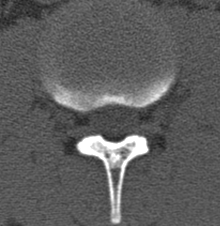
Lumbar spine CT, cropped around L2, transverse slice.
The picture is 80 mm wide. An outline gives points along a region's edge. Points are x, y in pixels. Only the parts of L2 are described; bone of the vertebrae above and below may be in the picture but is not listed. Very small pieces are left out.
- Of L2, the slice shows the vertebral body, both laminae and the spinous process.
Position of the vertebral body of L2: outline 50,60 66,68 63,76 69,85 80,88 134,91 162,69 173,71 174,81 159,101 146,108 110,105 81,112 57,104 45,88 43,76.
Right lamina of L2: outline 95,134 113,141 113,163 103,164 98,159 83,156 77,151 76,143 80,139.
Position of the left lamina of L2: outline 131,134 145,136 150,152 130,162 114,162 113,141 120,141.
Position of the spinous process of L2: outline 113,162 129,162 123,185 122,222 117,225 110,222 110,206 104,168 104,163.